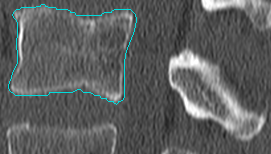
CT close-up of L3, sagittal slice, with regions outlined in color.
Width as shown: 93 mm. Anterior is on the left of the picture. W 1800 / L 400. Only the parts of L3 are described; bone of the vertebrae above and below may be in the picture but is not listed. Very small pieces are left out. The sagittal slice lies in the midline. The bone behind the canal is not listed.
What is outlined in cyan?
The vertebral body of L3.